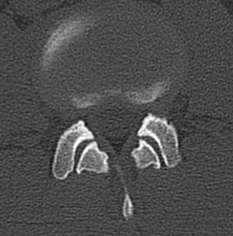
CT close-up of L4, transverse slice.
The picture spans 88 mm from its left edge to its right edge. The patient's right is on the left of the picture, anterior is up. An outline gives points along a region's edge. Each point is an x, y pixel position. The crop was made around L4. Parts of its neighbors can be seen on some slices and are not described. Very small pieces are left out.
- Of L4, the slice shows the vertebral body and both superior articular processes.
Vertebral body of L4: outline 169,76 172,80 166,84 162,94 151,104 135,105 118,96 108,98 97,107 79,110 72,106 67,98 67,95 100,88 113,88 156,81.
Position of the right superior articular process of L4: outline 78,120 85,120 96,138 77,148 75,171 62,181 52,177 54,149 59,135.
The left superior articular process of L4 is at outline 150,112 171,120 177,128 178,147 182,159 179,166 174,169 165,168 153,139 147,136 140,138 136,135 142,119.